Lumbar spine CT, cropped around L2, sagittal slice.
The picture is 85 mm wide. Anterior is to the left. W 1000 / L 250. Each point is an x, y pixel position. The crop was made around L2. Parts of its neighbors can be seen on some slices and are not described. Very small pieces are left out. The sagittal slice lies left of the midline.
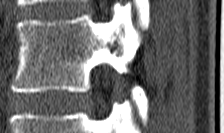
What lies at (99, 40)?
The left pedicle of L2.
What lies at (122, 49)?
The left lamina and pars region of L2.
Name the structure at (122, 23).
The left superior articular process of L2.
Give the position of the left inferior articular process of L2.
(141, 106).